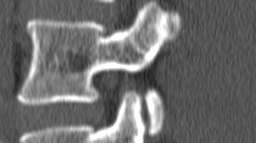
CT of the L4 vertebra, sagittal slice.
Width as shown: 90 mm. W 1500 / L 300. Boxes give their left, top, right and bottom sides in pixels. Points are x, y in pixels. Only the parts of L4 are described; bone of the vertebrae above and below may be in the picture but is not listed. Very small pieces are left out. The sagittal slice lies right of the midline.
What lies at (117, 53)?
The right pedicle of L4.
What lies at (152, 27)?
The right superior articular process of L4.
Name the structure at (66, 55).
The vertebral body of L4.
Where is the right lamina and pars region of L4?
Box left=130, top=33, right=159, bottom=74; box left=145, top=87, right=160, bottom=96.
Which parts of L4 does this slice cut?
The vertebral body, the right pedicle, the right superior articular process, the right lamina and pars region and the right inferior articular process.